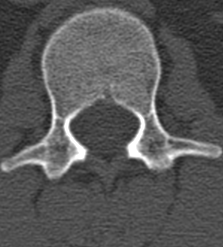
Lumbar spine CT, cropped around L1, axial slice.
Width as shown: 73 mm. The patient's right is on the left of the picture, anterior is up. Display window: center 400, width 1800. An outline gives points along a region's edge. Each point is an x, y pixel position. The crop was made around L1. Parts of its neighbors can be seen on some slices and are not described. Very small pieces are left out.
Parts of L1 on this slice: the vertebral body, both pedicles, both transverse processes, the right superior articular process and both laminae with the pars regions. On this slice the right pedicle is about 7 mm wide and the left pedicle about 7 mm. The interpedicular distance on this slice is about 22 mm.
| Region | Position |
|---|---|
| vertebral body of L1 | outline (93, 7) (126, 10) (151, 30) (163, 69) (157, 109) (134, 115) (101, 103) (79, 115) (50, 112) (43, 48) (63, 22) |
| right pedicle of L1 | outline (50, 112) (77, 115) (70, 125) (74, 136) (46, 137) (50, 126) |
| left pedicle of L1 | outline (152, 109) (157, 109) (166, 132) (137, 133) (139, 123) (135, 115) |
| right transverse process of L1 | outline (40, 141) (40, 166) (26, 166) (10, 173) (0, 170) (2, 160) |
| left transverse process of L1 | outline (173, 136) (218, 144) (222, 147) (222, 157) (178, 155) (179, 147) |
| right superior articular process of L1 | outline (58, 167) (66, 169) (67, 173) (60, 180) (50, 181) (46, 175) |
| right lamina and pars region of L1 | outline (74, 135) (88, 149) (86, 160) (77, 163) (68, 172) (59, 167) (45, 175) (40, 167) (40, 140) (43, 137) |
| left lamina and pars region of L1 | outline (166, 132) (179, 146) (179, 158) (171, 169) (148, 169) (140, 161) (127, 158) (125, 145) (137, 133) |